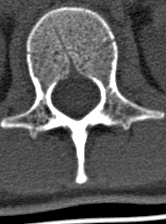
CT close-up of L1, transverse slice.
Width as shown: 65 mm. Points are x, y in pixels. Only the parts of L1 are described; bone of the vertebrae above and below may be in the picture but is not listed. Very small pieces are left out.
Position of the vertebral body of L1: (66, 41).
The right pedicle of L1 is at (43, 94).
The left pedicle of L1 is at (109, 91).
The right transverse process of L1 is at (15, 121).
The left transverse process of L1 is at (142, 113).
Right lamina and pars region of L1: (37, 119).
Left lamina and pars region of L1: (122, 115).
Spinous process of L1: (79, 142).
The slice cuts L1 through the vertebral body, both pedicles, both transverse processes, both laminae with the pars regions and the spinous process. On this slice the right pedicle is about 6 mm wide and the left pedicle about 7 mm.